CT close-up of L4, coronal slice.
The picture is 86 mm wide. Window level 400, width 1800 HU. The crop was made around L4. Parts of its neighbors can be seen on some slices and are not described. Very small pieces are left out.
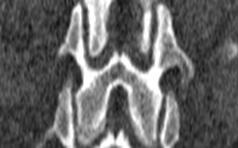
The slice cuts L4 through the left transverse process, both superior articular processes, both laminae with the pars regions and both inferior articular processes.